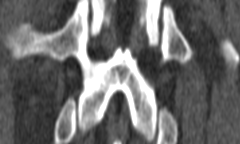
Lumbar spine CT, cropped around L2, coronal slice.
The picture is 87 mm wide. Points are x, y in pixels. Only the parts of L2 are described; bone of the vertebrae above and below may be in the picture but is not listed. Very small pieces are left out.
Of L2, the slice shows both transverse processes, both superior articular processes, both laminae with the pars regions and both inferior articular processes.
The right transverse process of L2 is at (24, 40).
Left transverse process of L2: (231, 56).
Position of the right superior articular process of L2: (77, 30).
Left superior articular process of L2: (170, 33).
Right lamina and pars region of L2: (100, 79).
Left lamina and pars region of L2, in 2 parts: (140, 94); (182, 52).
The right inferior articular process of L2 is at (85, 118).
The left inferior articular process of L2 is at (151, 122).